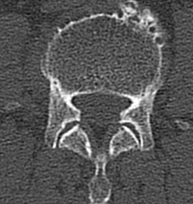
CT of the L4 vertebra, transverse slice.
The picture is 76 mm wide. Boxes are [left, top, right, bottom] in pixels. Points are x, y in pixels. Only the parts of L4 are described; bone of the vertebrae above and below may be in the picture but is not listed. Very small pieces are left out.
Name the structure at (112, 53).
The vertebral body of L4.
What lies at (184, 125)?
The left transverse process of L4.
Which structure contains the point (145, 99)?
The left pedicle of L4.
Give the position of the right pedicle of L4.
Box [48, 86, 73, 106].
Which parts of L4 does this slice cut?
The vertebral body, both pedicles, both transverse processes and both superior articular processes.